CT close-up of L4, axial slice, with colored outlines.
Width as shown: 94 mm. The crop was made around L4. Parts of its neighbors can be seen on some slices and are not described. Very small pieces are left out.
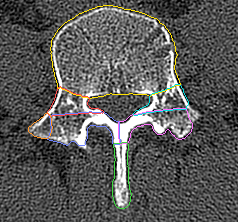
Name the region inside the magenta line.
The left lamina and pars region of L4.
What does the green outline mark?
The spinous process of L4.
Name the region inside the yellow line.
The vertebral body of L4.
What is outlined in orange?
The right transverse process of L4.
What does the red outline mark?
The right pedicle of L4.
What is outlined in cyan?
The left pedicle of L4.
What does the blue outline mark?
The right lamina and pars region of L4.